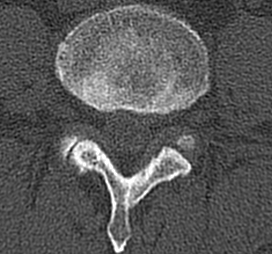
CT of the L4 vertebra, axial slice.
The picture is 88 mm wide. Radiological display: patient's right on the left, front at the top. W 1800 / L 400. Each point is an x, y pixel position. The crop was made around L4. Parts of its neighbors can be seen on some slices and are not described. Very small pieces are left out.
Of L4, the slice shows the vertebral body, both laminae, the right inferior articular process and the spinous process.
Vertebral body of L4: (140, 60).
Right lamina of L4: (93, 158).
Position of the left lamina of L4: (169, 163).
Right inferior articular process of L4: (78, 149).
Spinous process of L4: (119, 229).